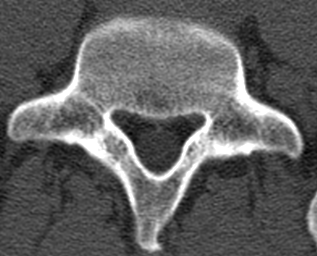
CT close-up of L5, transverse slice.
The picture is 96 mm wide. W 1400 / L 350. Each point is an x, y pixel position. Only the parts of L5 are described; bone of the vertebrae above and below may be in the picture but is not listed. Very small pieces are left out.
Findings: Of L5, the slice shows the vertebral body, both pedicles, both transverse processes, both laminae with the pars regions and the spinous process.
Vertebral body of L5: (160, 67).
Position of the right pedicle of L5: (79, 108).
Position of the left pedicle of L5: (233, 112).
Position of the right transverse process of L5: (36, 119).
The left transverse process of L5 is at (274, 131).
Position of the right lamina and pars region of L5: (111, 146).
Left lamina and pars region of L5: (207, 143).
Position of the spinous process of L5: (150, 212).